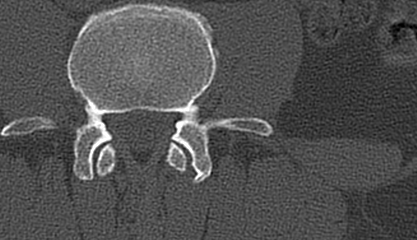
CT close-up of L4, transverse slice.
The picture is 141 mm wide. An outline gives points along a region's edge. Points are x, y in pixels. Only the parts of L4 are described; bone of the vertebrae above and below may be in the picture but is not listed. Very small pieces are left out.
The slice cuts L4 through the vertebral body, both pedicles, both transverse processes, both superior articular processes and both laminae with the pars regions.
Vertebral body of L4: outline (145, 0) (177, 2) (208, 20) (220, 53) (213, 85) (178, 113) (104, 115) (69, 87) (68, 49) (91, 14).
Right pedicle of L4: outline (86, 105) (104, 113) (101, 117) (88, 117).
Position of the left pedicle of L4: outline (192, 105) (196, 105) (198, 107) (198, 112) (195, 113) (201, 114) (200, 116) (180, 117) (181, 113) (178, 112) (179, 110) (190, 107).
Position of the right transverse process of L4: outline (38, 114) (48, 115) (58, 126) (35, 131) (30, 136) (14, 138) (13, 135) (11, 138) (1, 136) (2, 128) (14, 121) (15, 123) (21, 118) (30, 118).
The left transverse process of L4 is at outline (235, 116) (262, 118) (271, 124) (273, 132) (271, 136) (262, 136) (218, 128) (218, 119).
Position of the right superior articular process of L4: outline (100, 124) (113, 132) (113, 139) (96, 150) (93, 156) (93, 180) (84, 183) (71, 172) (74, 142) (81, 129).
Left superior articular process of L4: outline (179, 120) (193, 122) (193, 126) (204, 130) (213, 169) (210, 176) (198, 183) (193, 182) (196, 172) (191, 166) (191, 154) (181, 144) (171, 140) (176, 132) (174, 124).
Position of the right lamina and pars region of L4: outline (88, 117) (102, 117) (105, 125) (92, 125) (82, 129) (74, 142) (73, 137) (77, 132) (75, 129) (81, 128) (85, 125) (88, 121).
The left lamina and pars region of L4 is at outline (183, 117) (199, 117) (203, 119) (209, 117) (209, 120) (216, 118) (218, 119) (218, 128) (211, 127) (203, 130) (201, 127) (192, 126) (194, 124) (192, 122) (183, 120).